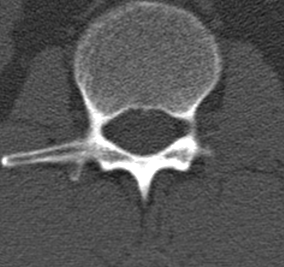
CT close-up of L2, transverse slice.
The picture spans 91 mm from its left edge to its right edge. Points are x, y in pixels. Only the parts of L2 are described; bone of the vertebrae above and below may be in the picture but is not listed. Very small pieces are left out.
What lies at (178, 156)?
The left lamina and pars region of L2.
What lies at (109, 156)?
The right lamina and pars region of L2.
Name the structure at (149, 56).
The vertebral body of L2.
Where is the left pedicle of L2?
(192, 133).